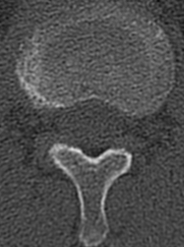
CT of the L1 vertebra, axial slice.
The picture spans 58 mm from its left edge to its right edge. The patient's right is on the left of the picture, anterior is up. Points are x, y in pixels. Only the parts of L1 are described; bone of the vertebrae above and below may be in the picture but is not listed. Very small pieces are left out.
- Parts of L1 on this slice: the vertebral body, both laminae and the spinous process.
The vertebral body of L1 is at (136, 71).
Position of the right lamina of L1: (70, 159).
Left lamina of L1: (115, 161).
Position of the spinous process of L1: (92, 193).